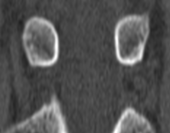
CT close-up of L1, coronal slice.
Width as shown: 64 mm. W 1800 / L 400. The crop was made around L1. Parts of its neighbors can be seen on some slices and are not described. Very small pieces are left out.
Parts of L1 on this slice: both pedicles.